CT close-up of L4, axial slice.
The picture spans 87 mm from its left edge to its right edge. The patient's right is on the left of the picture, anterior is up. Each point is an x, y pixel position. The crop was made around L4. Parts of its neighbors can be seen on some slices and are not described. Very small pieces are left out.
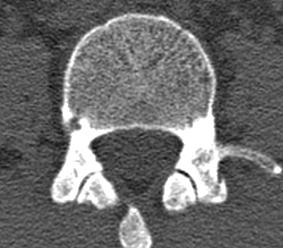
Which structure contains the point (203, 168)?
The left superior articular process of L4.
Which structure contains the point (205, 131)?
The left pedicle of L4.
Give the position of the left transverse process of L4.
(266, 162).
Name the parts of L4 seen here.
The vertebral body, both pedicles, the left transverse process, both superior articular processes and both laminae with the pars regions.